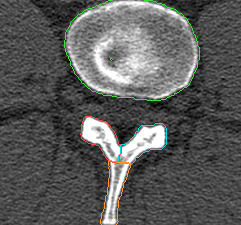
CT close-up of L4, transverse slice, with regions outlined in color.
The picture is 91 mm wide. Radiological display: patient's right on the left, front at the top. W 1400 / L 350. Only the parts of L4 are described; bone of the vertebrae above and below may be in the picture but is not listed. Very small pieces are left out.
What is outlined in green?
The vertebral body of L4.
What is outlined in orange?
The spinous process of L4.
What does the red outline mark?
The right lamina of L4.
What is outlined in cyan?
The left lamina of L4.